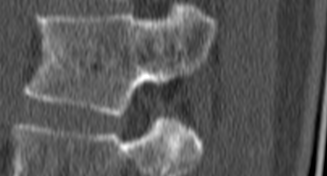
CT close-up of L1, sagittal slice.
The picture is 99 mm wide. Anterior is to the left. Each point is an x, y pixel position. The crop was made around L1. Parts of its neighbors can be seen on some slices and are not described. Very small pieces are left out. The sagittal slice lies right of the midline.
- Of L1, the slice shows the vertebral body, the right pedicle, the right superior articular process and the right lamina and pars region.
The vertebral body of L1 is at (87, 61).
Right pedicle of L1: (142, 60).
Right superior articular process of L1: (191, 33).
Position of the right lamina and pars region of L1: (165, 65).